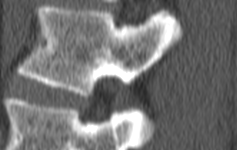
CT close-up of L1, sagittal slice.
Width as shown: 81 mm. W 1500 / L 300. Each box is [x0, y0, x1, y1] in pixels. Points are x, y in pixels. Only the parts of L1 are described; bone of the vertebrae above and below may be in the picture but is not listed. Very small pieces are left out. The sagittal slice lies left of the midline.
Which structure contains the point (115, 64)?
The left pedicle of L1.
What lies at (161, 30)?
The left superior articular process of L1.
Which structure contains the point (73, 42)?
The vertebral body of L1.
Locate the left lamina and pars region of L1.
Box [124, 25, 162, 84].
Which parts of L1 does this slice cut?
The vertebral body, the left pedicle, the left superior articular process and the left lamina and pars region.